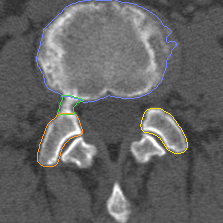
CT close-up of L4, transverse slice, with regions outlined in color.
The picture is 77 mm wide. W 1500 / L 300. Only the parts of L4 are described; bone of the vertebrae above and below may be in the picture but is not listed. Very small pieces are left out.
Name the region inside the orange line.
The right superior articular process of L4.
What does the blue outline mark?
The vertebral body of L4.
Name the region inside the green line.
The right pedicle of L4.
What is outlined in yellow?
The left superior articular process of L4.